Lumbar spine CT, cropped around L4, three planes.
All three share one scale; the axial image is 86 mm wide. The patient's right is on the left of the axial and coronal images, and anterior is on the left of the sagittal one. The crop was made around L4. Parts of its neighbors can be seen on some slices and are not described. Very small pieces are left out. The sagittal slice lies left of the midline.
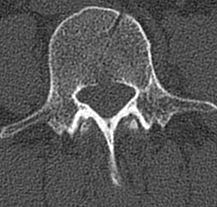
Image 1, axial, parts of L4: the vertebral body, both pedicles, both transverse processes, both laminae with the pars regions and the spinous process.
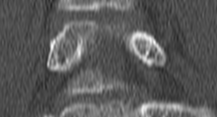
Image 2, coronal, parts of L4: the vertebral body and both pedicles.
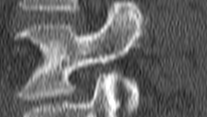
Image 3, sagittal, parts of L4: the vertebral body, the left pedicle, the left superior articular process, the left lamina and pars region and the left inferior articular process.
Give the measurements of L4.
Summary: On image 1 the right pedicle is about 12 mm wide and the left pedicle about 11 mm. On image 1 the pedicles lie about 22 mm apart. The bony canal measures about 14 mm from front to back in the midline.